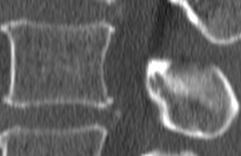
CT close-up of L3, sagittal slice.
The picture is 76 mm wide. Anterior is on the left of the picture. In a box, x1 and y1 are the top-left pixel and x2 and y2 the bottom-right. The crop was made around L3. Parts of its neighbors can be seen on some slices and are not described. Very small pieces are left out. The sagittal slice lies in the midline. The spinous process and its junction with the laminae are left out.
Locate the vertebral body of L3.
Box x1=0 y1=18 x2=117 y2=110.
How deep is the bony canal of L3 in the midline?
Midline anteroposterior diameter of the bony canal: about 12 mm.